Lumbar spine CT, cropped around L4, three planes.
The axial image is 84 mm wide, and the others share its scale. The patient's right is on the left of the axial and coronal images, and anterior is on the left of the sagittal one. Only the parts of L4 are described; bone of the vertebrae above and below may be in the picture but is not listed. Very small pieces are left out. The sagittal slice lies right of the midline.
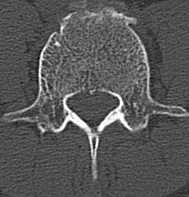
Image 1, axial, parts of L4: the vertebral body, both pedicles, both transverse processes, the left superior articular process, both laminae with the pars regions and the spinous process.
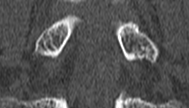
Image 2, coronal, parts of L4: the vertebral body and both pedicles.
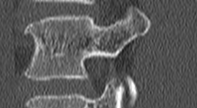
Image 3, sagittal, parts of L4: the vertebral body, the right pedicle, the right superior articular process, the right lamina and pars region and the right inferior articular process.
Widths on image 1: right pedicle about 14 mm, left pedicle about 16 mm. The interpedicular distance on image 1 is about 22 mm. The bony canal measures about 14 mm from front to back in the midline.